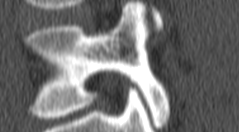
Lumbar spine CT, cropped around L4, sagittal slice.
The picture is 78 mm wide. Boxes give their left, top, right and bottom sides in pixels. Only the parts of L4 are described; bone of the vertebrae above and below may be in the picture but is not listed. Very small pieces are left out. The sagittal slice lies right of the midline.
Findings: Parts of L4 on this slice: the vertebral body, the right pedicle, the right superior articular process, the right lamina and pars region and the right inferior articular process.
Position of the vertebral body of L4: box left=24, top=25, right=97, bottom=119.
The right pedicle of L4 is at box left=84, top=29, right=119, bottom=76.
The right superior articular process of L4 is at box left=115, top=0, right=150, bottom=43.
The right lamina and pars region of L4 is at box left=115, top=28, right=166, bottom=91.
Position of the right inferior articular process of L4: box left=138, top=86, right=171, bottom=131.